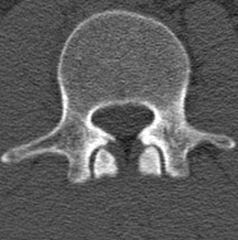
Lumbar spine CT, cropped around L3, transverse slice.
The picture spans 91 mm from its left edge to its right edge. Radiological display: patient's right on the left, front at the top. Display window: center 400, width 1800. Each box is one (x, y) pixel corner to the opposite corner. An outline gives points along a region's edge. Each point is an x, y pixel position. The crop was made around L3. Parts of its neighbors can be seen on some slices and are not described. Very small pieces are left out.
{"vertebral body of L3": "box (57, 9) to (191, 110)", "right pedicle of L3": "box (56, 101) to (99, 130)", "left pedicle of L3": "box (150, 98) to (190, 126)", "right transverse process of L3": "box (0, 126) to (59, 164)", "left transverse process of L3": "box (189, 126) to (236, 149)", "right superior articular process of L3": "box (65, 126) to (109, 184)", "left superior articular process of L3": "box (141, 123) to (190, 178)", "right lamina and pars region of L3": "outline 88,126 90,127 66,148 65,157 58,154 59,143 57,139 59,130", "left lamina and pars region of L3": "box (160, 125) to (194, 155)"}
Of L3, the slice shows the vertebral body, both pedicles, both transverse processes, both superior articular processes and both laminae with the pars regions. On this slice the left pedicle is about 12 mm wide.